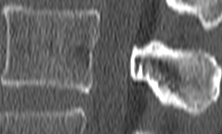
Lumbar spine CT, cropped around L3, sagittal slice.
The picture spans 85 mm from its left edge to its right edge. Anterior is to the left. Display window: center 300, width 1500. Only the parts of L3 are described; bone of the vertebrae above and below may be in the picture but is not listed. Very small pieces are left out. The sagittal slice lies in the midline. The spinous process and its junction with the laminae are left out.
The slice cuts L3 through the vertebral body.